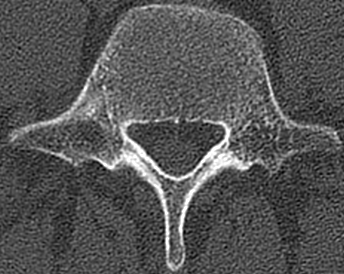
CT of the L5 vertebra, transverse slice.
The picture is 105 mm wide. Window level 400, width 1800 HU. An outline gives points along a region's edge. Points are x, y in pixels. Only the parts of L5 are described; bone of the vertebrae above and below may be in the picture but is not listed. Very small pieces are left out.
Position of the vertebral body of L5: outline 169,3 227,12 250,25 262,39 276,95 222,127 130,125 82,93 124,14.
Right pedicle of L5: outline 79,91 127,121 135,141 69,141 58,116.
Left pedicle of L5: outline 273,95 289,117 280,142 213,142 225,135 224,123.
Position of the right transverse process of L5: outline 50,118 60,119 69,138 56,154 21,154 8,145 6,136 13,127.
Left transverse process of L5: outline 288,118 337,131 342,148 330,154 313,151 291,154 280,143.
Position of the right lamina and pars region of L5: outline 68,140 137,141 163,168 175,175 174,196 156,196 124,167 109,171 97,160 75,166 55,157.
Left lamina and pars region of L5: outline 217,142 280,142 296,154 281,174 270,176 259,167 245,172 229,169 208,180 195,198 174,196 175,175 185,173.
Position of the spinous process of L5: outline 160,195 194,198 189,208 184,231 186,258 176,272 167,268 164,259 164,222 157,196.
Parts of L5 on this slice: the vertebral body, both pedicles, both transverse processes, both laminae with the pars regions and the spinous process.